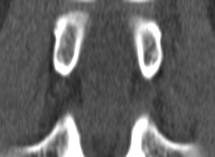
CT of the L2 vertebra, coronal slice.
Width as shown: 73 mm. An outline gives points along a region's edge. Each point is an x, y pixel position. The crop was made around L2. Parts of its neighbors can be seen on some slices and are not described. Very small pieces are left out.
The vertebral body of L2 appears in 2 pieces: outline 75,9 89,12 91,17 84,37 79,33 69,35 64,30 54,31 57,17; outline 130,15 143,15 158,25 155,24 145,33 133,34 127,20.
Right pedicle of L2: outline 55,30 65,30 70,35 80,33 83,37 78,63 66,77 59,76 53,68.
Left pedicle of L2: outline 154,24 161,29 163,62 152,79 144,79 138,67 134,34 144,33.
- Of L2, the slice shows the vertebral body and both pedicles.
- The interpedicular distance on this slice is about 19 mm.